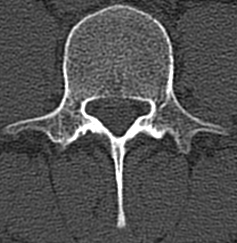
Lumbar spine CT, cropped around L4, transverse slice.
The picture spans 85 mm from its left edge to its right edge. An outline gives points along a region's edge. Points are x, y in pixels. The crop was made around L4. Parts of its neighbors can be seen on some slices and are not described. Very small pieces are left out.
Vertebral body of L4: outline 114,3 145,10 165,26 174,49 174,93 147,102 88,102 64,93 69,30 84,15.
Right pedicle of L4: outline 63,92 87,100 86,110 100,122 53,116.
The left pedicle of L4 is at outline 169,93 175,93 186,110 185,117 144,116 150,108 148,100.
Right transverse process of L4: outline 52,111 54,116 48,137 37,131 26,131 16,136 2,133 4,127 12,122.
Left transverse process of L4: outline 186,112 203,120 222,125 230,133 218,135 203,132 191,135 185,121.
Right lamina and pars region of L4: outline 54,116 102,122 119,136 119,151 110,151 109,142 104,136 92,133 83,136 67,148 59,149 48,139.
The left lamina and pars region of L4 is at outline 140,116 184,116 192,135 189,152 181,153 169,135 161,140 140,135 127,143 127,151 119,151 119,136.
Position of the spinous process of L4: outline 111,150 126,151 124,205 127,225 125,229 120,230 116,227 116,186 110,156.
Of L4, the slice shows the vertebral body, both pedicles, both transverse processes, both laminae with the pars regions and the spinous process. On this slice the right pedicle is about 9 mm wide and the left pedicle about 10 mm. On this slice the pedicles lie about 22 mm apart.